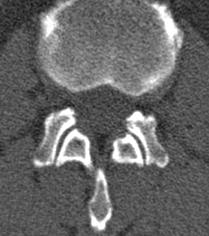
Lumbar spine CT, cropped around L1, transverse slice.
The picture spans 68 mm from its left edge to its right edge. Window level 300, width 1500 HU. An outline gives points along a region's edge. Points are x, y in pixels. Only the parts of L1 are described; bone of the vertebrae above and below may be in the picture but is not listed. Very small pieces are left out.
The slice cuts L1 through both laminae, both inferior articular processes and the spinous process.
Position of the right lamina of L1: outline (80, 134) (87, 135) (92, 144) (93, 167) (91, 170) (73, 161).
The left lamina of L1 is at outline (117, 137) (121, 137) (130, 164) (117, 164) (110, 157) (113, 140).
Position of the right inferior articular process of L1: outline (74, 127) (82, 133) (73, 161) (55, 166) (62, 141).
The left inferior articular process of L1 is at outline (125, 133) (132, 135) (141, 146) (143, 166) (129, 161) (120, 140).
Position of the spinous process of L1: outline (97, 172) (105, 173) (113, 202) (112, 219) (101, 233) (90, 226) (87, 212).